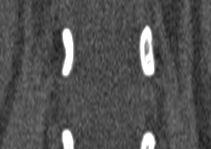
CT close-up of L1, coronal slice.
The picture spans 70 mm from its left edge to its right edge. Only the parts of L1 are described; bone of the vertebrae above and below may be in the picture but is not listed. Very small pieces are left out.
The slice cuts L1 through both pedicles. On this slice the pedicles lie about 22 mm apart.